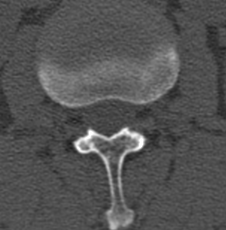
CT of the L2 vertebra, axial slice.
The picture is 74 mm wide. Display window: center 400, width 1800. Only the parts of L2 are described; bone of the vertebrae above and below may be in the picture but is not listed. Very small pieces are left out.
Parts of L2 on this slice: the vertebral body, both laminae and the spinous process.